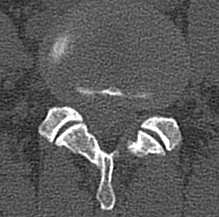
Lumbar spine CT, cropped around L4, axial slice.
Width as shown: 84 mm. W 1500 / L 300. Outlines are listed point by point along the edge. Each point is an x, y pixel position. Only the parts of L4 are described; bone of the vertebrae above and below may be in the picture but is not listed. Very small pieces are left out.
Vertebral body of L4: outline 62,38 69,41 68,45 58,56 52,56 53,45.
The right lamina of L4 is at outline 87,130 96,136 101,147 109,153 108,169 95,166 67,149.
Left lamina of L4, in 2 parts: outline 115,150 117,156 114,159 114,167 108,169 109,153; outline 137,133 151,154 144,158 131,155 126,148 127,141 134,140.
Position of the right inferior articular process of L4: outline 80,122 89,126 82,137 67,148 53,144 63,130.
Left inferior articular process of L4: outline 139,130 144,130 154,136 163,145 166,155 159,157 151,154 141,141 138,135.
Position of the spinous process of L4: outline 99,167 106,169 113,167 116,204 110,211 101,210 96,199 100,180.
- Of L4, the slice shows the vertebral body, both laminae, both inferior articular processes and the spinous process.